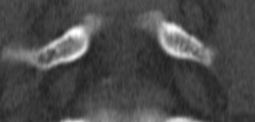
CT of the L4 vertebra, coronal slice.
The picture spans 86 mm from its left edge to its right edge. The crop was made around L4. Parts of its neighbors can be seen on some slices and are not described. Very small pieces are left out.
Parts of L4 on this slice: the vertebral body, both pedicles and the right transverse process. On this slice the pedicles lie about 24 mm apart.